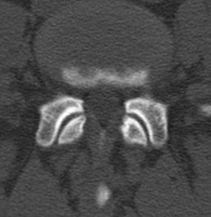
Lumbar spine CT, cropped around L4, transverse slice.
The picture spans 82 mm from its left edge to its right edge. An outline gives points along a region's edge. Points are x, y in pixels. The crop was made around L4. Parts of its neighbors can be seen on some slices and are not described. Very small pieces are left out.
- Parts of L4 on this slice: the left lamina, both inferior articular processes and the spinous process.
Position of the left lamina of L4: outline 123,123 128,132 129,138 135,145 127,146 124,143 122,136 118,130 118,127.
Right inferior articular process of L4: outline 80,114 85,115 86,122 79,136 68,145 58,145 57,137 64,125 72,117.
Left inferior articular process of L4: outline 125,115 136,118 143,125 148,136 148,146 143,147 131,142 122,123.
Position of the spinous process of L4: outline 99,183 103,183 111,191 111,197 104,206 98,206 93,198 94,190.